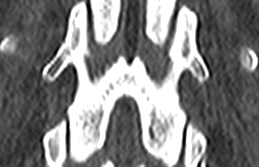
Lumbar spine CT, cropped around L4, coronal slice.
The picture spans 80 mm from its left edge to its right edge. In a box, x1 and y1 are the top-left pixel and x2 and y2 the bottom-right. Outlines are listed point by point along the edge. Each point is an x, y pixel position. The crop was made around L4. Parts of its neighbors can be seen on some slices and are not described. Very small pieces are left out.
Parts of L4 on this slice: both transverse processes, both superior articular processes, both laminae with the pars regions and both inferior articular processes.
{"right transverse process of L4": "box x1=0 y1=35 x2=19 y2=55", "left transverse process of L4": "box x1=237 y1=45 x2=258 y2=73", "right superior articular process of L4": "box x1=63 y1=1 x2=90 y2=58", "left superior articular process of L4": "box x1=167 y1=5 x2=198 y2=61", "right lamina and pars region of L4": "outline 63,43 71,57 90,54 88,65 93,77 101,74 119,55 123,54 130,61 130,97 122,97 115,105 103,149 98,148 88,122 78,116 67,119 66,110 73,100 77,84 73,68 68,67 52,84 41,76 45,64 53,58", "left lamina and pars region of L4": "outline 198,50 211,77 206,84 198,84 187,71 182,75 179,91 187,119 175,116 166,120 157,129 153,149 147,152 141,140 138,109 130,97 130,61 141,57 153,79 161,81 169,69 169,58 187,61", "right inferior articular process of L4": "box x1=66 y1=116 x2=100 y2=165", "left inferior articular process of L4": "box x1=150 y1=116 x2=187 y2=166"}